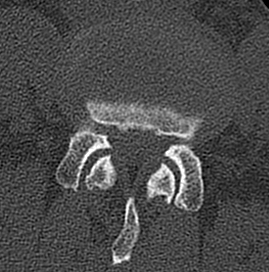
CT close-up of L4, transverse slice.
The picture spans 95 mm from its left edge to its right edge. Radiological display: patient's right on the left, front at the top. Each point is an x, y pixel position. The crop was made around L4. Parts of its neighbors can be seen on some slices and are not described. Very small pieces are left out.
Position of the right lamina of L4: (109, 180).
Position of the left lamina of L4: (152, 189).
Right inferior articular process of L4: (94, 177).
Left inferior articular process of L4: (166, 177).
Position of the spinous process of L4: (123, 245).
Of L4, the slice shows both laminae, both inferior articular processes and the spinous process.